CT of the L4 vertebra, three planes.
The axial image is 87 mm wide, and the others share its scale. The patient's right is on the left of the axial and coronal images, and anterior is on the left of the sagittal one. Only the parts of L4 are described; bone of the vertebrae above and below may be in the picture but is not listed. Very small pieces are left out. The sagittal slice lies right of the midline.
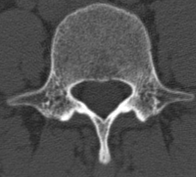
Image 1, axial, parts of L4: the vertebral body, both pedicles, both transverse processes, both laminae with the pars regions and the spinous process.
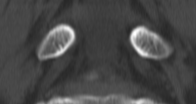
Image 2, coronal, parts of L4: both pedicles.
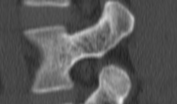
Image 3, sagittal, parts of L4: the vertebral body, the right pedicle, the right superior articular process and the right lamina and pars region.
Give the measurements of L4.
Widths on image 1: right pedicle about 12 mm, left pedicle about 14 mm. The interpedicular distance on image 1 is about 26 mm. Midline anteroposterior diameter of the bony canal: about 14 mm.